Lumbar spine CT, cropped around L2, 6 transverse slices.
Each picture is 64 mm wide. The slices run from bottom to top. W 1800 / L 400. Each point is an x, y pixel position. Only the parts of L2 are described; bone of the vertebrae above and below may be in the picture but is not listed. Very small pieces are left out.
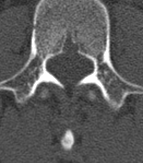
Image 1, axial, parts of L2: spinous process of L2 at (67, 141).
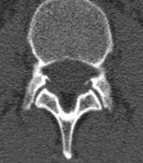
Image 2, axial, parts of L2: right lamina of L2 at (53, 105); left lamina of L2 at (81, 107); right inferior articular process of L2 at (42, 98); left inferior articular process of L2 at (92, 99); spinous process of L2 at (66, 127).
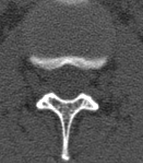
Image 3, axial, parts of L2: vertebral body of L2 at (85, 63); right lamina of L2 at (50, 101); left lamina of L2 at (82, 101); spinous process of L2 at (66, 126).
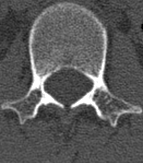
Image 4, axial, parts of L2: vertebral body of L2 at (66, 35); right pedicle of L2 at (38, 82); left pedicle of L2 at (98, 80); right transverse process of L2 at (14, 105); left transverse process of L2 at (123, 107); right lamina and pars region of L2 at (30, 103); left lamina and pars region of L2 at (104, 103).
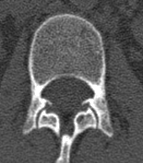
Image 5, axial, parts of L2: vertebral body of L2 at (66, 45); right pedicle of L2 at (35, 87); left pedicle of L2 at (97, 86); right superior articular process of L2 at (38, 103); left superior articular process of L2 at (105, 126); left lamina and pars region of L2 at (102, 96).
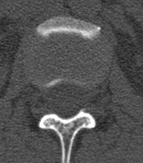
Image 6, axial, parts of L2: vertebral body of L2 at (56, 25).
- On image 4 the right pedicle is about 6 mm wide and the left pedicle about 6 mm.
- On image 4 the pedicles lie about 21 mm apart.
- Midline anteroposterior diameter of the bony canal: about 15 mm.